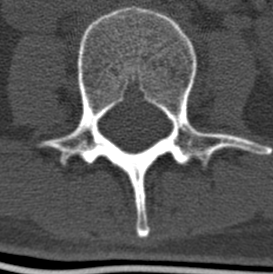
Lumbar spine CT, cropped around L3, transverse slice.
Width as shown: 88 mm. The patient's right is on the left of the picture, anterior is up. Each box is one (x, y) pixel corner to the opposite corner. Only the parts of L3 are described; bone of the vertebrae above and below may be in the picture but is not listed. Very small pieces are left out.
The vertebral body of L3 is at box (75, 6) to (198, 115).
Position of the right pedicle of L3: box (74, 110) to (104, 133).
Position of the left pedicle of L3: box (165, 110) to (207, 136).
Right transverse process of L3: box (36, 135) to (65, 149).
Left transverse process of L3: box (206, 132) to (272, 156).
Right lamina and pars region of L3: box (56, 131) to (139, 175).
The left lamina and pars region of L3 is at box (138, 133) to (213, 174).
The spinous process of L3 is at box (127, 173) to (151, 238).
Findings: Of L3, the slice shows the vertebral body, both pedicles, both transverse processes, both laminae with the pars regions and the spinous process. On this slice the right pedicle is about 7 mm wide and the left pedicle about 6 mm.